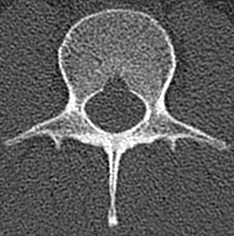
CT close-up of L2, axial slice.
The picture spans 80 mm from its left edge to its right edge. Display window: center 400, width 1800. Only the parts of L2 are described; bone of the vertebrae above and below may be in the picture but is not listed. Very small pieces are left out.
- Of L2, the slice shows the vertebral body, both pedicles, both transverse processes, both laminae with the pars regions and the spinous process.